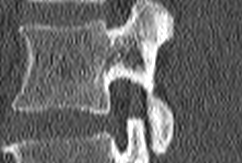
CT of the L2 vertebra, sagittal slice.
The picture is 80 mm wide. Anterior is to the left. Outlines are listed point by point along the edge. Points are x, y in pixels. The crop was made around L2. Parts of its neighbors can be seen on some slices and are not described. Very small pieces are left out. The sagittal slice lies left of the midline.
- Parts of L2 on this slice: the vertebral body, the left pedicle, the left superior articular process, the left lamina and pars region and the left inferior articular process.
The vertebral body of L2 is at outline 90,20 114,26 110,115 55,108 39,114 13,111 11,101 25,64 17,29 36,23 76,26.
Left pedicle of L2: outline 114,26 127,27 130,81 112,80 110,50.
Position of the left superior articular process of L2: outline 137,0 159,0 176,19 174,37 158,53 128,41 127,18.
Position of the left lamina and pars region of L2: outline 129,40 137,47 144,50 155,50 158,53 156,85 173,113 144,109 146,97 143,90 137,84 130,82.
Left inferior articular process of L2: outline 150,110 173,113 176,121 171,148 164,156 153,154 150,149 150,136 146,124 146,114.